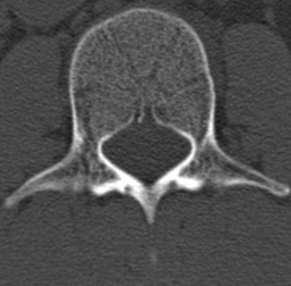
CT close-up of L2, transverse slice.
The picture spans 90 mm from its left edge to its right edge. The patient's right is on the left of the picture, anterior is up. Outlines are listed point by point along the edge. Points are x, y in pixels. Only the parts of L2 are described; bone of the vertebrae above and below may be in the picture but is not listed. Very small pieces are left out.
Of L2, the slice shows the vertebral body, both pedicles, both transverse processes, both laminae with the pars regions and the spinous process. On this slice the right pedicle is about 10 mm wide and the left pedicle about 9 mm. On this slice the pedicles lie about 26 mm apart.
The vertebral body of L2 is at outline 129,7 162,8 195,27 216,81 216,123 176,133 135,124 115,136 71,126 66,76 75,41.
Position of the right pedicle of L2: outline 72,125 99,133 113,134 104,146 104,152 109,160 62,160 72,141.
Left pedicle of L2: outline 212,122 218,142 229,157 187,157 189,144 176,131 200,128.
Position of the right transverse process of L2: outline 61,161 62,170 56,189 30,194 13,207 5,205 5,199 29,177.
The left transverse process of L2 is at outline 229,156 272,179 288,184 290,193 279,199 259,188 237,185.
Position of the right lamina and pars region of L2: outline 64,159 110,159 145,183 149,187 149,198 132,198 114,192 96,197 87,191 76,194 58,191 61,160.
The left lamina and pars region of L2 is at outline 186,156 229,157 237,185 217,188 209,184 196,192 172,189 163,196 149,198 148,186.
Position of the spinous process of L2: outline 157,196 161,197 157,204 154,223 151,226 146,222 143,211 133,198 155,198.